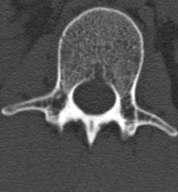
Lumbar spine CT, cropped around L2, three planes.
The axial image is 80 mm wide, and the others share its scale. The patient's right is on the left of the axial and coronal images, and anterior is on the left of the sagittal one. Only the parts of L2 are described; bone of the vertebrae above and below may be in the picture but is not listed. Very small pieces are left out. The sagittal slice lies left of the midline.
Image 1, axial, parts of L2: the vertebral body, both pedicles, both transverse processes, the right superior articular process, both laminae with the pars regions and the spinous process.
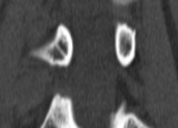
Image 2, coronal, parts of L2: both pedicles and the right transverse process.
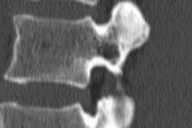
Image 3, sagittal, parts of L2: the vertebral body, the left pedicle, the left superior articular process and the left lamina and pars region.
On image 1 the right pedicle is about 10 mm wide and the left pedicle about 10 mm. On image 1 the pedicles lie about 17 mm apart. The bony canal measures about 15 mm from front to back in the midline.